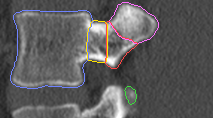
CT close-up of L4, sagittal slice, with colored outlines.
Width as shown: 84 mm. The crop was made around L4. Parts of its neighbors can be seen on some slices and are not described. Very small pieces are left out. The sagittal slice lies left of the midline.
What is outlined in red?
The left lamina and pars region of L4.
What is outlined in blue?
The vertebral body of L4.
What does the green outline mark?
The left inferior articular process of L4.
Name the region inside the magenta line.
The left superior articular process of L4.
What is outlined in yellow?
The left pedicle of L4.